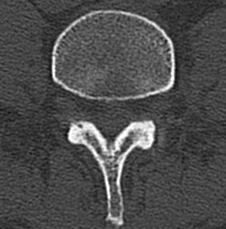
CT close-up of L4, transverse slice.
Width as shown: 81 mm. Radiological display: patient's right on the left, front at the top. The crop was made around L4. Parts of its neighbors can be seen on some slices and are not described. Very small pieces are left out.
Parts of L4 on this slice: the vertebral body, both laminae and the spinous process.